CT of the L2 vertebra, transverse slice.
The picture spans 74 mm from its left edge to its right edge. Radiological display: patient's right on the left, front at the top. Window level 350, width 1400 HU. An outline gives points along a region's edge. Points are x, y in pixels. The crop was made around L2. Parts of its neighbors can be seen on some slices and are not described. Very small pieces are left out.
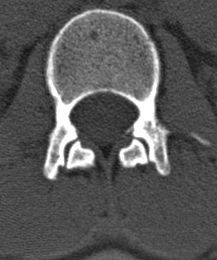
The vertebral body of L2 is at outline (98, 7) (144, 25) (160, 54) (158, 94) (131, 103) (99, 94) (77, 105) (51, 96) (45, 77) (51, 41) (71, 17).
The right pedicle of L2 is at outline (55, 100) (76, 103) (70, 121) (55, 119).
The left pedicle of L2 is at outline (155, 91) (158, 94) (156, 115) (154, 117) (139, 116) (131, 100) (140, 99).
Position of the right superior articular process of L2: outline (66, 120) (74, 124) (78, 138) (67, 147) (65, 163) (59, 169) (57, 178) (48, 180) (42, 174) (42, 166) (49, 138) (55, 124).
The left superior articular process of L2 is at outline (139, 118) (144, 118) (168, 132) (167, 144) (171, 172) (167, 176) (159, 175) (155, 167) (148, 161) (146, 143) (132, 135) (132, 125).
Left lamina and pars region of L2: outline (138, 116) (155, 116) (159, 124) (164, 129) (143, 118) (137, 119).
Of L2, the slice shows the vertebral body, both pedicles, both superior articular processes and the left lamina and pars region. On this slice the left pedicle is about 6 mm wide.